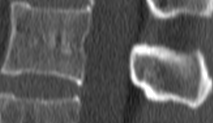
CT close-up of L1, sagittal slice.
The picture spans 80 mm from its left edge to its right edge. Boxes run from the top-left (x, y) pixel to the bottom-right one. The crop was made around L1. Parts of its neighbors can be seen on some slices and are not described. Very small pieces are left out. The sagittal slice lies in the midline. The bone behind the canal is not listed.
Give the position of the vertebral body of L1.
Box (0, 0) to (95, 86).
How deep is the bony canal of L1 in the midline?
Midline anteroposterior diameter of the bony canal: about 17 mm.